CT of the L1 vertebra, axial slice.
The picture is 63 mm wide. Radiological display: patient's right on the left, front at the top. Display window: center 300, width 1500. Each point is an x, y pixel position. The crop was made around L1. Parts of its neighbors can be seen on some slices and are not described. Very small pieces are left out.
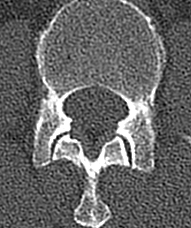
Of L1, the slice shows both laminae, both inferior articular processes and the spinous process.
The right lamina of L1 is at (75, 154).
Position of the left lamina of L1: (106, 158).
Position of the right inferior articular process of L1: (61, 147).
Position of the left inferior articular process of L1: (120, 150).
Position of the spinous process of L1: (91, 212).